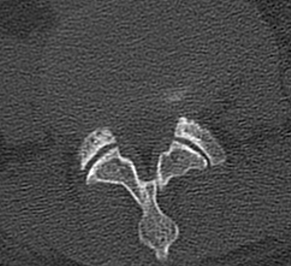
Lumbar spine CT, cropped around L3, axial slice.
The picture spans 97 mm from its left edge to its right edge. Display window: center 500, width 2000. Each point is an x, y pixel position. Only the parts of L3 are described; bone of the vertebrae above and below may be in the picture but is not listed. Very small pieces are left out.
Right lamina of L3: (125, 174).
Position of the left lamina of L3: (168, 166).
Position of the right inferior articular process of L3: (100, 171).
Left inferior articular process of L3: (195, 160).
Spinous process of L3: (158, 231).
Parts of L3 on this slice: both laminae, both inferior articular processes and the spinous process.